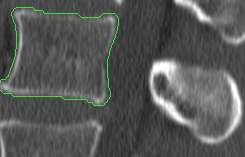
CT of the L2 vertebra, sagittal slice, with outlines drawn in.
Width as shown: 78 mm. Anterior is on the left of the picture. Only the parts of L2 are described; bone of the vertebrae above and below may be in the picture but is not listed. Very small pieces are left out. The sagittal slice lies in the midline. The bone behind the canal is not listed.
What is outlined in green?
The vertebral body of L2.